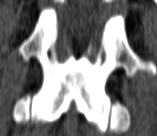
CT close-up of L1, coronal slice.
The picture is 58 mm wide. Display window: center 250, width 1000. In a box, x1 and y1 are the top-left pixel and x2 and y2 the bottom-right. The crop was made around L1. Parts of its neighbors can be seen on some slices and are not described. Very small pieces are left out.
Findings: The slice cuts L1 through the left transverse process, both superior articular processes, both laminae with the pars regions and both inferior articular processes.
The left transverse process of L1 is at box x1=138 y1=58 x2=156 y2=75.
The right superior articular process of L1 is at box x1=23 y1=10 x2=56 y2=53.
The left superior articular process of L1 is at box x1=103 y1=15 x2=130 y2=57.
The right lamina and pars region of L1 is at box x1=20 y1=45 x2=76 y2=121.
The left lamina and pars region of L1 is at box x1=76 y1=47 x2=139 y2=123.
Right inferior articular process of L1: box x1=32 y1=91 x2=47 y2=121.
Position of the left inferior articular process of L1: box x1=94 y1=102 x2=111 y2=132.